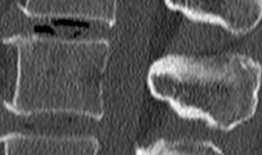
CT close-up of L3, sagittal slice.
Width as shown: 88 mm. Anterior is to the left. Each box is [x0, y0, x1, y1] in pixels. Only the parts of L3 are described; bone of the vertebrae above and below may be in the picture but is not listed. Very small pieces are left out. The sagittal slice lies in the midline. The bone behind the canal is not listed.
Of L3, the slice shows the vertebral body. The body is about 27 mm high at the front, 25 mm centrally and 28 mm at the back. The bony canal measures about 14 mm from front to back in the midline.
The vertebral body of L3 is at box [1, 34, 112, 121].